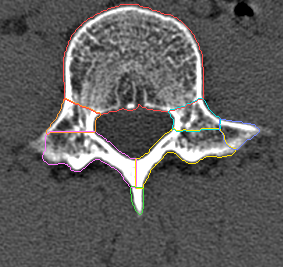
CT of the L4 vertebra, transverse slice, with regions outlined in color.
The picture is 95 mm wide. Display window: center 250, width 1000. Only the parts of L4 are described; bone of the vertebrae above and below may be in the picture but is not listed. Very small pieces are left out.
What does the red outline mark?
The vertebral body of L4.
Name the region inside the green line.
The spinous process of L4.
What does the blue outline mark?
The left transverse process of L4.
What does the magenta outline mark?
The right lamina and pars region of L4.
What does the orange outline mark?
The right pedicle of L4.
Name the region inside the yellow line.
The left lamina and pars region of L4.
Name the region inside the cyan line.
The left pedicle of L4.